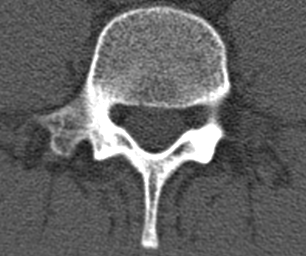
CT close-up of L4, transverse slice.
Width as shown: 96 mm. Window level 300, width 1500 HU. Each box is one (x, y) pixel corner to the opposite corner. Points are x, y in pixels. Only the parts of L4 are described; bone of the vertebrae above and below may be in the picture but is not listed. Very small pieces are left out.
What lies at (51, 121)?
The right transverse process of L4.
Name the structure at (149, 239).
The spinous process of L4.
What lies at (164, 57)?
The vertebral body of L4.
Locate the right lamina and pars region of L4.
Box (48, 127) to (153, 181).
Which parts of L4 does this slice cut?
The vertebral body, both pedicles, the right transverse process, both laminae with the pars regions and the spinous process.
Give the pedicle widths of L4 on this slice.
On this slice the right pedicle is about 12 mm wide and the left pedicle about 4 mm.